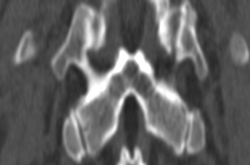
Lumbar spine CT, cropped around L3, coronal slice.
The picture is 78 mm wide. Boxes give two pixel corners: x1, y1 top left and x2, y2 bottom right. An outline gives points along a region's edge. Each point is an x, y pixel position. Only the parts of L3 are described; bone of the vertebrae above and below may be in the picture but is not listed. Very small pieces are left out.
- Of L3, the slice shows both transverse processes, both superior articular processes, both laminae with the pars regions and both inferior articular processes.
Right transverse process of L3: box x1=12 y1=31 x2=41 y2=64.
The left transverse process of L3 is at box x1=227 y1=31 x2=249 y2=64.
The right superior articular process of L3 is at box x1=66 y1=2 x2=103 y2=51.
Left superior articular process of L3: box x1=171 y1=0 x2=197 y2=52.
The right lamina and pars region of L3 is at outline 66,38 73,50 91,51 90,61 100,74 111,67 119,47 131,53 131,96 125,101 119,129 109,142 102,140 99,120 88,109 75,108 87,89 81,72 73,66 63,80 56,80 49,67 52,53.
Left lamina and pars region of L3, in 2 parts: box x1=131 y1=50 x2=186 y2=138; outline 197,36 209,64 209,74 203,81 196,76 189,60 184,60 176,65 175,62 176,51 192,49.
The right inferior articular process of L3 is at box x1=77 y1=109 x2=108 y2=156.
Position of the left inferior articular process of L3: box x1=162 y1=105 x2=189 y2=154.